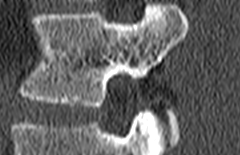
CT of the L1 vertebra, sagittal slice.
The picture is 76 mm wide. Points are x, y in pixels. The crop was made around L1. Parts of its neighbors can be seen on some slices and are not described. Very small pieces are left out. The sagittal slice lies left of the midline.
Vertebral body of L1: (73, 69).
The left pedicle of L1 is at (120, 43).
Position of the left superior articular process of L1: (166, 26).
The left lamina and pars region of L1 is at (145, 58).
The left inferior articular process of L1 is at (170, 115).
The slice cuts L1 through the vertebral body, the left pedicle, the left superior articular process, the left lamina and pars region and the left inferior articular process.